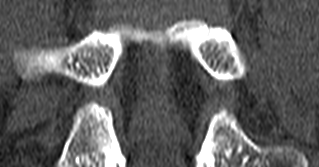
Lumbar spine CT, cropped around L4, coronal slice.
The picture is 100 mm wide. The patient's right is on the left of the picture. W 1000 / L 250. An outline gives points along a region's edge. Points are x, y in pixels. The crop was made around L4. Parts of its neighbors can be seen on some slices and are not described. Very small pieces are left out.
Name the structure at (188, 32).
The vertebral body of L4.
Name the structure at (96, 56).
The right pedicle of L4.
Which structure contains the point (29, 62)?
The right transverse process of L4.
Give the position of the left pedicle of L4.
Outline (229, 31) (240, 48) (247, 75) (236, 82) (216, 82) (198, 65) (190, 51) (206, 35).
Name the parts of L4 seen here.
The vertebral body, both pedicles and the right transverse process.
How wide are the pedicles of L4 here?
Widths on this slice: right pedicle about 14 mm, left pedicle about 14 mm.